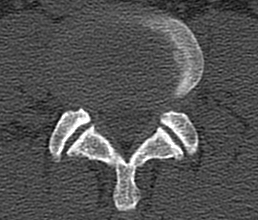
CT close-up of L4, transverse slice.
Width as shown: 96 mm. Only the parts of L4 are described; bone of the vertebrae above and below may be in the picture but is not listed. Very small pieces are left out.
Findings: Parts of L4 on this slice: the vertebral body, both laminae, both inferior articular processes and the spinous process.